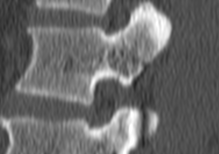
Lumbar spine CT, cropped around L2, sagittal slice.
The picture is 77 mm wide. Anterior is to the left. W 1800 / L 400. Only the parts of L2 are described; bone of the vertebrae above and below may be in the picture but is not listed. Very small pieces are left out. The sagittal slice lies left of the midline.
Findings: The slice cuts L2 through the vertebral body, the left pedicle, the left superior articular process, the left lamina and pars region and the left inferior articular process.